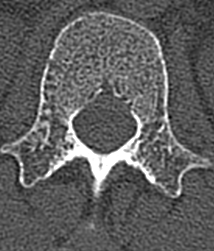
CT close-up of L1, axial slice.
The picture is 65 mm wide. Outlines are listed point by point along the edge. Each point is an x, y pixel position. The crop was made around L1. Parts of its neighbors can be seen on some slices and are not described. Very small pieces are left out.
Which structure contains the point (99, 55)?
The vertebral body of L1.
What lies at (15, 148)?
The right transverse process of L1.
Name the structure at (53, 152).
The right lamina and pars region of L1.
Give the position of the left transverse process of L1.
Outline 179,146 208,157 212,164 207,168 184,171.
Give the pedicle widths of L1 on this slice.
Widths on this slice: right pedicle about 11 mm, left pedicle about 10 mm.